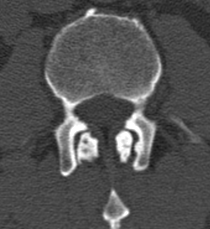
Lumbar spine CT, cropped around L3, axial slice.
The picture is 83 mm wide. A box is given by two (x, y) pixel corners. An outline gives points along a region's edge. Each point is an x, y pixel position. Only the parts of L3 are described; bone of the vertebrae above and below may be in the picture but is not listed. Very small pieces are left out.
Of L3, the slice shows the vertebral body, both pedicles, the left transverse process and both superior articular processes.
Position of the vertebral body of L3: box (43, 8)-(164, 106).
The right pedicle of L3 is at box (62, 103)-(78, 115).
Left pedicle of L3: box (128, 97)-(149, 113).
Left transverse process of L3: outline (173, 119) (182, 120) (190, 130) (199, 138) (200, 142) (199, 143) (192, 142) (187, 133) (179, 126) (176, 125).
Right superior articular process of L3: box (55, 115)-(89, 177).
Left superior articular process of L3: box (124, 111)-(156, 172).